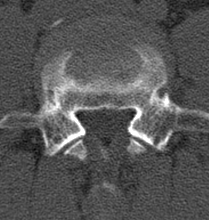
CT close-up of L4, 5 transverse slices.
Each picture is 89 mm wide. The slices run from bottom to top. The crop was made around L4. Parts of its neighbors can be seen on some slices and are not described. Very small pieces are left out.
Image 1, axial, parts of L4: both inferior articular processes.
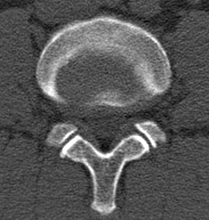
Image 2, axial, parts of L4: the vertebral body, both laminae, both inferior articular processes and the spinous process.
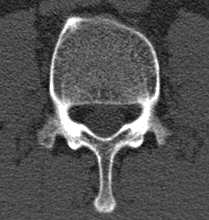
Image 3, axial, parts of L4: the vertebral body, both pedicles, both laminae with the pars regions and the spinous process.
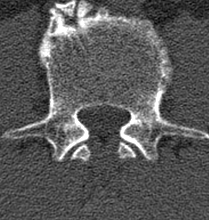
Image 4, axial, parts of L4: the vertebral body, both pedicles, both transverse processes, both superior articular processes and both laminae with the pars regions.
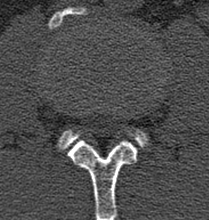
Image 5, axial, parts of L4: both superior articular processes.
- Widths on image 4: right pedicle about 13 mm, left pedicle about 14 mm.
- On image 4 the pedicles lie about 22 mm apart.
- The bony canal measures about 14 mm from front to back in the midline.
- The body is about 48 mm wide and 37 mm deep at mid-height.